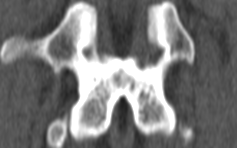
CT of the L2 vertebra, coronal slice.
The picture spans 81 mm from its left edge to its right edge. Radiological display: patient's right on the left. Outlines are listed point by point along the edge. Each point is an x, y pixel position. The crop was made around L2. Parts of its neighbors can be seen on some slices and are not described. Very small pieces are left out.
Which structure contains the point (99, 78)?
The right lamina and pars region of L2.
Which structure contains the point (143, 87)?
The left lamina and pars region of L2.
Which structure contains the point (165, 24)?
The left superior articular process of L2.
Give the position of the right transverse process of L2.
Outline (14, 35) (25, 35) (32, 40) (49, 35) (44, 59) (41, 61) (28, 56) (13, 63) (3, 63) (0, 59) (1, 45) (4, 40).
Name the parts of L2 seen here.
The right transverse process, both superior articular processes, both laminae with the pars regions and both inferior articular processes.